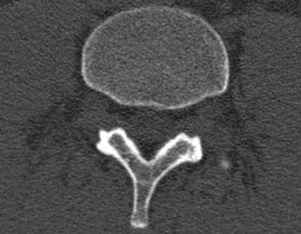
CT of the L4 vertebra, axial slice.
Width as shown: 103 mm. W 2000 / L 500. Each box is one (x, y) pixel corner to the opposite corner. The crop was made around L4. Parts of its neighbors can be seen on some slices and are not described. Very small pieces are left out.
The vertebral body of L4 is at box (80, 4) to (230, 112).
Position of the right lamina of L4: box (95, 125) to (148, 186).
Left lamina of L4: box (144, 129) to (205, 186).
Spinous process of L4: box (129, 186) to (158, 230).
Findings: The slice cuts L4 through the vertebral body, both laminae and the spinous process.